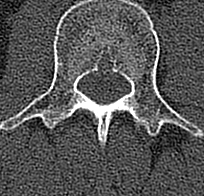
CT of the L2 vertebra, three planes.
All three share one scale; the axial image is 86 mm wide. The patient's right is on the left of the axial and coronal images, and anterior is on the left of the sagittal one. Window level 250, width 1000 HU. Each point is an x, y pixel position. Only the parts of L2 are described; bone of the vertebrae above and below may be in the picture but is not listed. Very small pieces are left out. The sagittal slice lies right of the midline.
Image 1, axial, parts of L2: vertebral body of L2 at (111, 36); right pedicle of L2 at (57, 85); left pedicle of L2 at (148, 87); right transverse process of L2 at (36, 108); left transverse process of L2 at (172, 117); right superior articular process of L2 at (58, 122); left superior articular process of L2 at (139, 124); right lamina and pars region of L2 at (57, 105); left lamina and pars region of L2 at (148, 109); spinous process of L2 at (102, 123).
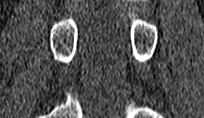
Image 2, coronal, parts of L2: vertebral body of L2 at (132, 16); right pedicle of L2 at (63, 38); left pedicle of L2 at (143, 37).
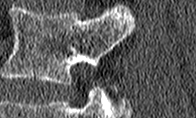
Image 3, sagittal, parts of L2: vertebral body of L2 at (44, 45); right pedicle of L2 at (85, 48); right superior articular process of L2 at (119, 21); right lamina and pars region of L2 at (103, 43).
- Widths on image 1: right pedicle about 11 mm, left pedicle about 11 mm.
- On image 1 the pedicles lie about 22 mm apart.
- The bony canal measures about 13 mm from front to back in the midline.